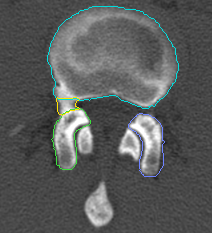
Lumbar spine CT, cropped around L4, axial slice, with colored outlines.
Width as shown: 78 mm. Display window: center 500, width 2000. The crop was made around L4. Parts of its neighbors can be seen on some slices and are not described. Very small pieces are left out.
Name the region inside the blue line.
The left superior articular process of L4.
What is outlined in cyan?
The vertebral body of L4.
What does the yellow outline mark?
The right pedicle of L4.
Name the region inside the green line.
The right superior articular process of L4.